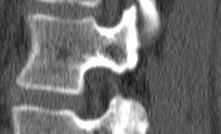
Lumbar spine CT, cropped around L2, sagittal slice.
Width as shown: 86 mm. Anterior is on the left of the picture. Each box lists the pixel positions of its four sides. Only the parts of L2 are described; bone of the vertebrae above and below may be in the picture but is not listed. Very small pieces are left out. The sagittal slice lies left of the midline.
Of L2, the slice shows the vertebral body, the left pedicle, the left superior articular process and the left lamina and pars region.
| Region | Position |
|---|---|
| vertebral body of L2 | box left=15, top=14, right=100, bottom=94 |
| left pedicle of L2 | box left=89, top=25, right=117, bottom=71 |
| left superior articular process of L2 | box left=116, top=4, right=142, bottom=46 |
| left lamina and pars region of L2 | box left=113, top=35, right=141, bottom=74 |